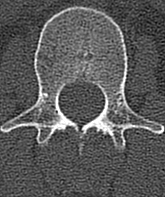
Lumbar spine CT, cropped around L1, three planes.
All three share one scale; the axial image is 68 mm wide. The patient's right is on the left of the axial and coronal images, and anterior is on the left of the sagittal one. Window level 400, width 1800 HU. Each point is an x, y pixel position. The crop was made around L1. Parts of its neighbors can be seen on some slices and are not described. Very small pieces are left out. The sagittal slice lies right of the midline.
Image 1, axial, parts of L1: vertebral body of L1 at (77, 44); right pedicle of L1 at (45, 100); left pedicle of L1 at (115, 101); right transverse process of L1 at (22, 120); left transverse process of L1 at (140, 122); right superior articular process of L1 at (42, 139); left superior articular process of L1 at (119, 142); right lamina and pars region of L1 at (43, 120); left lamina and pars region of L1 at (108, 120).
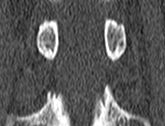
Image 2, coronal, parts of L1: right pedicle of L1 at (47, 40); left pedicle of L1 at (115, 40).
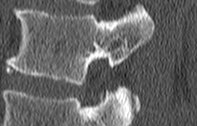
Image 3, sagittal, parts of L1: vertebral body of L1 at (52, 46); right pedicle of L1 at (100, 47); right superior articular process of L1 at (137, 25); right lamina and pars region of L1 at (120, 48); right inferior articular process of L1 at (136, 100).
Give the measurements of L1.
On image 1 the right pedicle is about 9 mm wide and the left pedicle about 9 mm. On image 1 the pedicles lie about 18 mm apart. The bony canal measures about 17 mm from front to back in the midline.